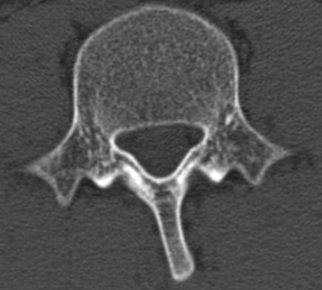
CT close-up of L5, transverse slice.
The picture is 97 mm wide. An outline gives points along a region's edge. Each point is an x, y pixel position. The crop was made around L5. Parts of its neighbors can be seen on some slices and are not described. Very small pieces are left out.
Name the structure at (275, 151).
The left transverse process of L5.
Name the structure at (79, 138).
The right pedicle of L5.
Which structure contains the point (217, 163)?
The left lamina and pars region of L5.
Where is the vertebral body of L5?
Outline 145,3 184,7 221,26 240,56 243,112 200,128 125,134 70,121 79,48 95,29.